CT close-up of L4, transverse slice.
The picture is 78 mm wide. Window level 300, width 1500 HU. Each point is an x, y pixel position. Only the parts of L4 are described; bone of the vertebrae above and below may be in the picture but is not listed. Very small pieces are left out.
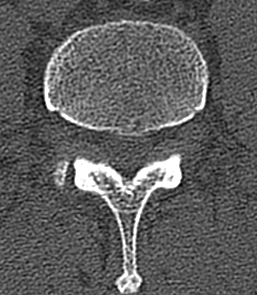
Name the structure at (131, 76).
The vertebral body of L4.
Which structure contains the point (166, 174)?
The left lamina of L4.
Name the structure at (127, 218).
The spinous process of L4.
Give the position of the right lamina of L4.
(99, 178).
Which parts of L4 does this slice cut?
The vertebral body, both laminae and the spinous process.